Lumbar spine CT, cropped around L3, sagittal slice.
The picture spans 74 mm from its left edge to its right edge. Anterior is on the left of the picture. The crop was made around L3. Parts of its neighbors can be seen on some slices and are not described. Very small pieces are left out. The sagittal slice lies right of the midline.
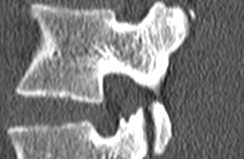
Of L3, the slice shows the vertebral body, the right pedicle, the right superior articular process, the right lamina and pars region and the right inferior articular process.